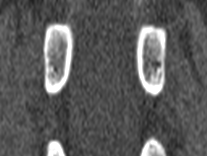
CT of the L1 vertebra, coronal slice.
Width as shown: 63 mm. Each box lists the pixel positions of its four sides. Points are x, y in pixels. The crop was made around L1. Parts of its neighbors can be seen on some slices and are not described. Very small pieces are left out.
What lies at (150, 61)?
The left pedicle of L1.
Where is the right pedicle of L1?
Box left=43, top=24, right=74, bottom=95.
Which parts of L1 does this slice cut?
Both pedicles.
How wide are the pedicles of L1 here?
Widths on this slice: right pedicle about 10 mm, left pedicle about 9 mm.